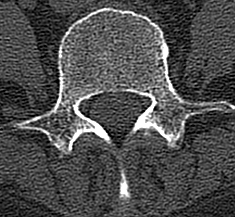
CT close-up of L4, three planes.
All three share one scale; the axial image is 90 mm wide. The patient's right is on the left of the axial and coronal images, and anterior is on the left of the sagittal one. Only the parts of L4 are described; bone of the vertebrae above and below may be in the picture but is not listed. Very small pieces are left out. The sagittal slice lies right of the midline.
Image 1, axial, parts of L4: the vertebral body, both pedicles, both transverse processes, both superior articular processes, both laminae with the pars regions and the spinous process.
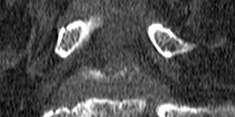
Image 2, coronal, parts of L4: the vertebral body, both pedicles and the left transverse process.
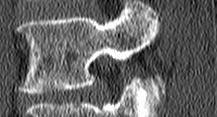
Image 3, sagittal, parts of L4: the vertebral body, the right pedicle, the right superior articular process and the right lamina and pars region.
Summary: Widths on image 1: right pedicle about 9 mm, left pedicle about 10 mm. On image 1 the pedicles lie about 27 mm apart.